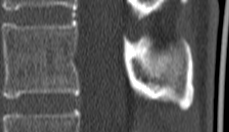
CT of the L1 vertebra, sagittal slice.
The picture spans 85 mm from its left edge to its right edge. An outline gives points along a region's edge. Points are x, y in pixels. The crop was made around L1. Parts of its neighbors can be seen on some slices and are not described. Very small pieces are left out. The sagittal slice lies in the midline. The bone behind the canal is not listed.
Parts of L1 on this slice: the vertebral body. Body height: about 28 mm anterior, 25 mm central, 29 mm posterior.
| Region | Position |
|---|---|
| vertebral body of L1 | outline 75,18 80,32 79,99 66,93 26,93 19,99 3,99 2,23 36,26 69,23 |